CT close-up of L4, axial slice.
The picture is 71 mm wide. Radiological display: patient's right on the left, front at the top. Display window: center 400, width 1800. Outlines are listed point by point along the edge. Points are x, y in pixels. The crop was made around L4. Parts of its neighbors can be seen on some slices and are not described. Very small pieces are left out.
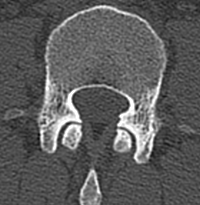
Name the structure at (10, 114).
The right transverse process of L4.
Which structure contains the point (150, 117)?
The left lamina and pars region of L4.
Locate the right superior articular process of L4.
Outline 67,106 74,106 79,111 81,123 72,122 64,126 60,133 57,151 44,153 40,147 38,133 40,123 38,120 51,111.
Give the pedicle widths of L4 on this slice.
Widths on this slice: right pedicle about 11 mm, left pedicle about 10 mm.